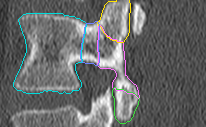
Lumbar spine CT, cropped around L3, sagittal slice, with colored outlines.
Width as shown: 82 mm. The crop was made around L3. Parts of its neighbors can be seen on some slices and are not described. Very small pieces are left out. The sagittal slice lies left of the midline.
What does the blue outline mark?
The left pedicle of L3.
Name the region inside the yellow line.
The left superior articular process of L3.
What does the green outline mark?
The left inferior articular process of L3.
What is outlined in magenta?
The left lamina and pars region of L3.
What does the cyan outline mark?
The vertebral body of L3.